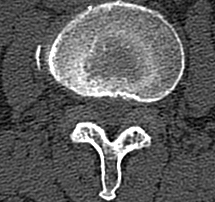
Lumbar spine CT, cropped around L3, transverse slice.
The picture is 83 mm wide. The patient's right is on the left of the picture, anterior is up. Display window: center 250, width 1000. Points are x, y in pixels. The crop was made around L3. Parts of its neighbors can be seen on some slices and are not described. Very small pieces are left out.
Vertebral body of L3: (122, 50).
The right lamina of L3 is at (84, 132).
Left lamina of L3: (134, 138).
Spinous process of L3: (111, 175).
Of L3, the slice shows the vertebral body, both laminae and the spinous process.